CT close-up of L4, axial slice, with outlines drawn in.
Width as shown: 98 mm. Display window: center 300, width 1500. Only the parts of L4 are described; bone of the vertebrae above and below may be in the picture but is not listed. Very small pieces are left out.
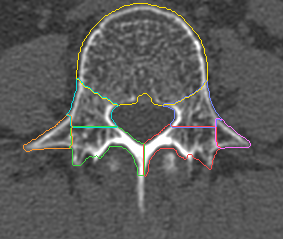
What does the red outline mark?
The left lamina and pars region of L4.
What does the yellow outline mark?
The vertebral body of L4.
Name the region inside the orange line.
The right transverse process of L4.
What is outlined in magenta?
The left transverse process of L4.
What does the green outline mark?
The right lamina and pars region of L4.
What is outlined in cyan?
The right pedicle of L4.
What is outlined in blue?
The left pedicle of L4.